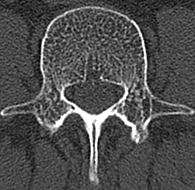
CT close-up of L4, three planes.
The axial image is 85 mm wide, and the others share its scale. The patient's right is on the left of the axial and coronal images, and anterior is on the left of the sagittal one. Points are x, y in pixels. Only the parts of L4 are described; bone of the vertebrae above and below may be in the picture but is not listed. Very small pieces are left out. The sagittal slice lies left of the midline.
Image 1, axial, parts of L4: vertebral body of L4 at (89, 43); right pedicle of L4 at (48, 93); left pedicle of L4 at (139, 91); right transverse process of L4 at (30, 107); left transverse process of L4 at (161, 108); right superior articular process of L4 at (49, 127); left superior articular process of L4 at (139, 133); right lamina and pars region of L4 at (57, 112); left lamina and pars region of L4 at (143, 111); spinous process of L4 at (94, 143).
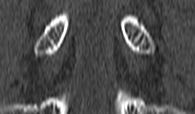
Image 2, coronal, parts of L4: right pedicle of L4 at (51, 39); left pedicle of L4 at (136, 36).
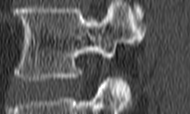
Image 3, sagittal, parts of L4: vertebral body of L4 at (52, 43); left pedicle of L4 at (91, 38); left superior articular process of L4 at (127, 23); left lamina and pars region of L4 at (110, 40).
On image 1 the right pedicle is about 11 mm wide and the left pedicle about 11 mm. On image 1 the pedicles lie about 26 mm apart. Midline anteroposterior diameter of the bony canal: about 14 mm.